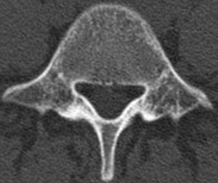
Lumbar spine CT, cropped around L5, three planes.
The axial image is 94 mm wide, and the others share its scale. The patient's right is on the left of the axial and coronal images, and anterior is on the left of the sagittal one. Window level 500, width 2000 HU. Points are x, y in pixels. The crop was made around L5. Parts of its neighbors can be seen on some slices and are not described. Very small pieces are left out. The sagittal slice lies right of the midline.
Image 1, axial, parts of L5: vertebral body of L5 at (109, 43); right pedicle of L5 at (46, 81); left pedicle of L5 at (173, 82); right transverse process of L5 at (27, 91); left transverse process of L5 at (195, 97); right lamina and pars region of L5 at (69, 104); left lamina and pars region of L5 at (152, 105); spinous process of L5 at (107, 144).
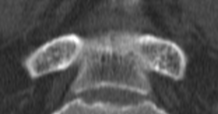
Image 2, coronal, parts of L5: vertebral body of L5 at (119, 60); right pedicle of L5 at (52, 58); left pedicle of L5 at (170, 61); right transverse process of L5 at (27, 64).
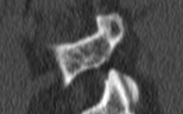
Image 3, sagittal, parts of L5: vertebral body of L5 at (65, 51); right pedicle of L5 at (82, 63); right superior articular process of L5 at (110, 26); right lamina and pars region of L5 at (99, 54); right inferior articular process of L5 at (133, 90).
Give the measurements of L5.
Midline anteroposterior diameter of the bony canal: about 14 mm.